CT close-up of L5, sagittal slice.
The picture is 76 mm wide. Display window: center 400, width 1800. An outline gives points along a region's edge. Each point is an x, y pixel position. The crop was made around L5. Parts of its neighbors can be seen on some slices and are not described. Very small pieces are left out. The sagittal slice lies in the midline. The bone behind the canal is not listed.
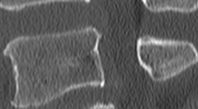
The slice cuts L5 through the vertebral body. Body height: about 28 mm anterior, 24 mm central, 24 mm posterior.
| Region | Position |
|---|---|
| vertebral body of L5 | outline 87,24 101,33 98,56 105,86 81,87 38,108 15,108 10,101 15,78 9,57 1,53 7,42 |